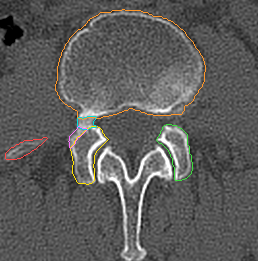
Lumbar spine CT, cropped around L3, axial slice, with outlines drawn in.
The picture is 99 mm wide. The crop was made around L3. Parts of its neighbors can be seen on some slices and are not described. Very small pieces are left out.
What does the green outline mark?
The left superior articular process of L3.
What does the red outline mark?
The right transverse process of L3.
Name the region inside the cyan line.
The right pedicle of L3.
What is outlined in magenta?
The right lamina and pars region of L3.
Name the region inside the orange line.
The vertebral body of L3.
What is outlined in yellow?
The right superior articular process of L3.